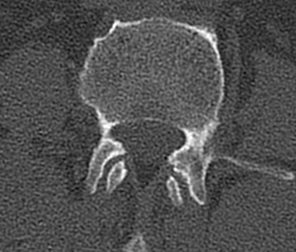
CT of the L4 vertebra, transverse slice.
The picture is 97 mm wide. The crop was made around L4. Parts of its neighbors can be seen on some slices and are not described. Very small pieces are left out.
The slice cuts L4 through the vertebral body, both pedicles, the left transverse process, both superior articular processes and the left lamina and pars region. Width of the left pedicle on this slice: about 8 mm.